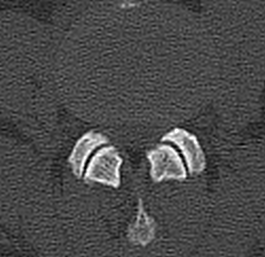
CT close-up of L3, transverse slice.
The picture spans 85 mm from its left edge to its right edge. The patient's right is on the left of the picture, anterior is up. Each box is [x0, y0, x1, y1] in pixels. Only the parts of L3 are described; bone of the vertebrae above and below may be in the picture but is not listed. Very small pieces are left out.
Findings: Parts of L3 on this slice: both laminae, both inferior articular processes and the spinous process.
Position of the right lamina of L3: box [97, 147, 124, 189].
The left lamina of L3 is at box [145, 147, 171, 183].
Right inferior articular process of L3: box [82, 146, 111, 185].
The left inferior articular process of L3 is at box [156, 143, 188, 182].
Position of the spinous process of L3: box [127, 200, 157, 246].